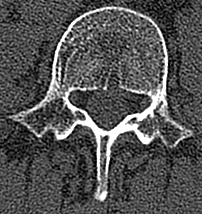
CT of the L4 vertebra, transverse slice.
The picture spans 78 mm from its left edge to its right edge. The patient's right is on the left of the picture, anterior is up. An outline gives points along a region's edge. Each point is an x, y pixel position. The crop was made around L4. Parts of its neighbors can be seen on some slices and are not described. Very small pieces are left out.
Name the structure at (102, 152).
The spinous process of L4.
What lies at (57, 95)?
The right pedicle of L4.
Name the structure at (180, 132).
The left transverse process of L4.
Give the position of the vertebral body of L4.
Outline 102,4 136,8 160,25 170,49 168,94 72,92 49,78 65,26.
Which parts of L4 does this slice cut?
The vertebral body, both pedicles, both transverse processes, both laminae with the pars regions and the spinous process.
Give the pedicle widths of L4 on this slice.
Widths on this slice: right pedicle about 9 mm, left pedicle about 7 mm.